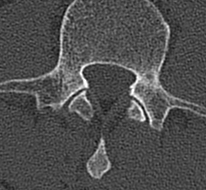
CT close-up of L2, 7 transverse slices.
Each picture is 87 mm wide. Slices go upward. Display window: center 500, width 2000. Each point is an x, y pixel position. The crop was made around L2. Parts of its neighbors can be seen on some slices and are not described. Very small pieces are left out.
Image 1, axial, parts of L2: right inferior articular process of L2 at (80, 104); left inferior articular process of L2 at (135, 112); spinous process of L2 at (100, 159).
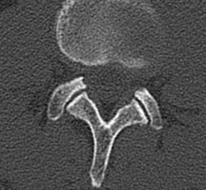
Image 2, axial, parts of L2: right lamina of L2 at (90, 114); left lamina of L2 at (123, 118); right inferior articular process of L2 at (74, 108); left inferior articular process of L2 at (139, 116); spinous process of L2 at (103, 142).
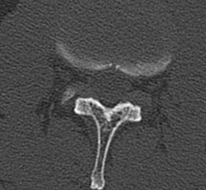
Image 3, axial, parts of L2: vertebral body of L2 at (141, 68); right lamina of L2 at (85, 106); left lamina of L2 at (123, 112); spinous process of L2 at (105, 136).
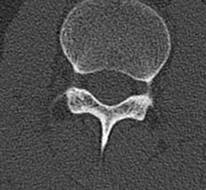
Image 4, axial, parts of L2: vertebral body of L2 at (130, 37); left pedicle of L2 at (147, 94); right lamina of L2 at (79, 102); left lamina and pars region of L2 at (132, 107); spinous process of L2 at (106, 129).
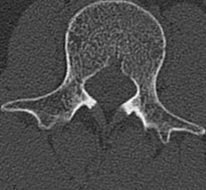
Image 5, axial, parts of L2: vertebral body of L2 at (107, 34); right pedicle of L2 at (72, 82); left pedicle of L2 at (148, 90); right transverse process of L2 at (34, 106); left transverse process of L2 at (174, 123); right superior articular process of L2 at (66, 119); left superior articular process of L2 at (147, 125); right lamina and pars region of L2 at (59, 104); left lamina and pars region of L2 at (152, 109).
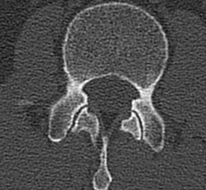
Image 6, axial, parts of L2: vertebral body of L2 at (118, 39); right pedicle of L2 at (72, 85); left pedicle of L2 at (144, 92); right transverse process of L2 at (20, 103); right superior articular process of L2 at (58, 129); left superior articular process of L2 at (152, 134); right lamina and pars region of L2 at (55, 107); left lamina and pars region of L2 at (160, 121).
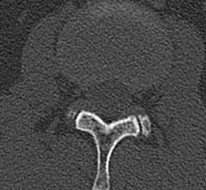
Image 7, axial, parts of L2: left superior articular process of L2 at (145, 121).
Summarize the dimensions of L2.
Widths on image 5: right pedicle about 9 mm, left pedicle about 9 mm. On image 5 the pedicles lie about 21 mm apart. The bony canal measures about 15 mm from front to back in the midline. The body is about 44 mm wide and 30 mm deep at mid-height.